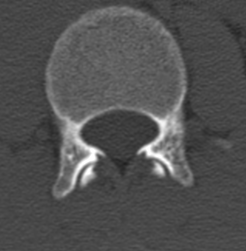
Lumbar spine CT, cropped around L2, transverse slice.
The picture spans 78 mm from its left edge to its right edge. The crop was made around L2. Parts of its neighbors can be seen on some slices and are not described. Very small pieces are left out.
- Parts of L2 on this slice: the vertebral body, both pedicles, both superior articular processes and both laminae with the pars regions.
- Widths on this slice: right pedicle about 7 mm, left pedicle about 9 mm.
- The interpedicular distance on this slice is about 23 mm.